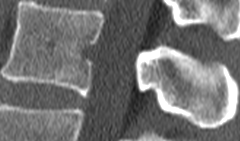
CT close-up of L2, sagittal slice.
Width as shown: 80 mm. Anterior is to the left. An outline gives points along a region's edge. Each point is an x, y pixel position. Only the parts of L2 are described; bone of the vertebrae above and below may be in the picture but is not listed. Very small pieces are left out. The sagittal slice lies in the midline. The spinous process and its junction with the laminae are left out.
Of L2, the slice shows the vertebral body. Body height: about 29 mm anterior, 26 mm central, 29 mm posterior. The bony canal measures about 14 mm from front to back in the midline.
The vertebral body of L2 is at outline 19,0 104,12 105,26 92,52 89,95 44,83 8,83 0,76 9,56.